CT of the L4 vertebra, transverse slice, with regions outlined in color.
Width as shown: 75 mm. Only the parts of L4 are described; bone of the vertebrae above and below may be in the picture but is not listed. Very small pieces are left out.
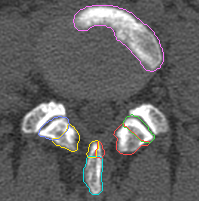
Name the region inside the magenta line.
The vertebral body of L4.
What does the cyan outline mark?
The spinous process of L4.
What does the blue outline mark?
The right inferior articular process of L4.
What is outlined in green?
The left inferior articular process of L4.
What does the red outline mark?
The left lamina of L4.
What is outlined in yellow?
The right lamina of L4.